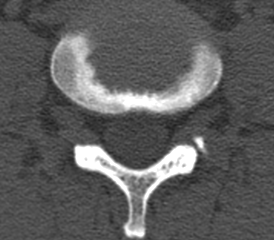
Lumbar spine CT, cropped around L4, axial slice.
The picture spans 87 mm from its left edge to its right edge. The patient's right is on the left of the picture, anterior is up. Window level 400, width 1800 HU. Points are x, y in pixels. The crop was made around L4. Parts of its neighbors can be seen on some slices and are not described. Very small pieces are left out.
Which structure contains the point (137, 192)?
The spinous process of L4.
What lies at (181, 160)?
The left lamina of L4.
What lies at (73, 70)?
The vertebral body of L4.
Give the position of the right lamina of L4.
(92, 157).